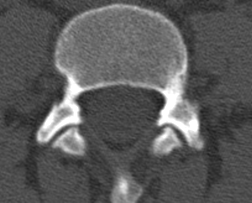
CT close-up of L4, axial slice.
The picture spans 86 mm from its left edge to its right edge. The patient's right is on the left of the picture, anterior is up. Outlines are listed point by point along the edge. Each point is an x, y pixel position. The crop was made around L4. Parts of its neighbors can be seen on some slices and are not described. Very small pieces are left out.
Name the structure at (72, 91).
The right pedicle of L4.
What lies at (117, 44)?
The vertebral body of L4.
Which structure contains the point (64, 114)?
The right superior articular process of L4.
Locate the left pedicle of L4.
Outline 186,74 186,92 195,103 164,104 162,96 153,88 164,81.
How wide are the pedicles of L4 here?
Widths on this slice: right pedicle about 5 mm, left pedicle about 8 mm.